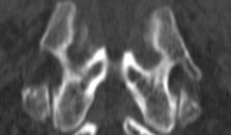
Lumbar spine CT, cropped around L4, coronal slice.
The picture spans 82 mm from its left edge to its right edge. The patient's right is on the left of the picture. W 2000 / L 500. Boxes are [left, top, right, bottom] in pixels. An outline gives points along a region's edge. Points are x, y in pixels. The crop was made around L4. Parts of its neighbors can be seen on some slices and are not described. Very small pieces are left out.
The right superior articular process of L4 is at box [41, 0, 80, 58].
Position of the left superior articular process of L4: box [147, 7, 185, 57].
Right lamina and pars region of L4: box [58, 47, 111, 115].
The left lamina and pars region of L4 is at outline 184,44 201,69 203,78 188,78 183,75 181,67 178,64 170,75 170,81 151,90 146,111 141,115 123,83 116,77 118,73 111,72 111,59 116,60 122,50 132,49 142,60 145,69 154,69 160,52 177,57 184,52.
The right inferior articular process of L4 is at box [50, 81, 87, 133].
The left inferior articular process of L4 is at box [142, 81, 178, 134].
The slice cuts L4 through both superior articular processes, both laminae with the pars regions and both inferior articular processes.